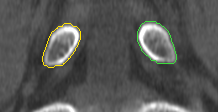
CT close-up of L4, coronal slice, with colored outlines.
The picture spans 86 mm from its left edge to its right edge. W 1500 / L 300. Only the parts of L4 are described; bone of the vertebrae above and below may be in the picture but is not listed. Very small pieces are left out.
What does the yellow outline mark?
The right pedicle of L4.
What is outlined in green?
The left pedicle of L4.